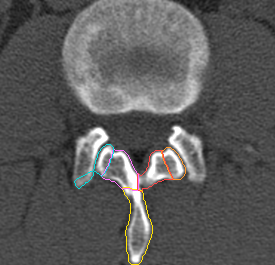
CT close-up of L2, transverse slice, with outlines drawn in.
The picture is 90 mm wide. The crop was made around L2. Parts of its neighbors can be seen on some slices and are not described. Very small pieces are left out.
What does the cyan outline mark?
The right inferior articular process of L2.
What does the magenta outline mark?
The right lamina of L2.
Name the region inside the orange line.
The left inferior articular process of L2.
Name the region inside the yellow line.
The spinous process of L2.
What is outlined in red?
The left lamina of L2.